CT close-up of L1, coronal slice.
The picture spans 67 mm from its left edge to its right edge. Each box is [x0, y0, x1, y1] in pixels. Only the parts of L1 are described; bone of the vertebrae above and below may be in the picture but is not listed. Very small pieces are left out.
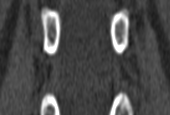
Of L1, the slice shows both pedicles.
Right pedicle of L1: box [41, 9, 61, 55].
Left pedicle of L1: box [110, 12, 129, 54].